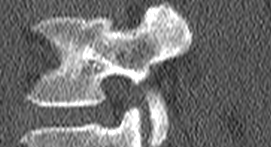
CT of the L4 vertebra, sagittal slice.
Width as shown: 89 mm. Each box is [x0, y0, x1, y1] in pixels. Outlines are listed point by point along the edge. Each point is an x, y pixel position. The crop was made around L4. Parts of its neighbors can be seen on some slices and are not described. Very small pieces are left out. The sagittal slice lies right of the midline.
The slice cuts L4 through the vertebral body, the right pedicle, the right superior articular process, the right lamina and pars region and the right inferior articular process.
Vertebral body of L4: box [23, 17, 119, 109].
Position of the right pedicle of L4: box [106, 29, 138, 79].
The right superior articular process of L4 is at box [135, 2, 192, 55].
Right lamina and pars region of L4: outline 133,35 152,54 183,55 174,57 171,63 164,63 160,68 152,70 153,77 145,81 147,84 155,84 158,87 158,93 164,97 167,106 147,106 148,102 144,92 152,92 154,90 134,87 127,79 128,75 138,74 134,65 135,49 131,47.
Right inferior articular process of L4: box [147, 105, 171, 146].